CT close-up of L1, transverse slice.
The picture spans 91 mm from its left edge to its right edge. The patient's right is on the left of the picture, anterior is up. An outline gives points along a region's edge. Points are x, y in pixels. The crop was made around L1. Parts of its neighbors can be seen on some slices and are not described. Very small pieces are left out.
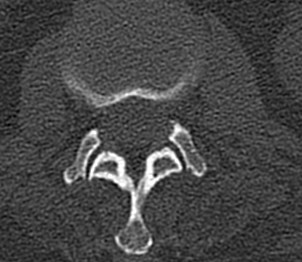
The slice cuts L1 through the vertebral body, both laminae, both inferior articular processes and the spinous process.
Position of the vertebral body of L1: outline 65,72 73,73 102,95 132,85 165,92 186,73 194,72 196,77 188,81 193,83 172,97 157,101 132,97 117,104 98,106 83,94 69,90 63,82.
Right lamina of L1: outline 109,150 126,159 127,173 136,183 137,193 130,195 112,182 101,178 108,161.
Position of the left lamina of L1: outline 157,149 162,149 163,156 174,174 162,180 150,191 137,193 135,184 142,176 146,156.
Position of the right inferior articular process of L1: outline 103,150 109,150 105,171 101,178 90,180 92,159.
Left inferior articular process of L1: outline 165,146 173,148 184,163 184,169 180,173 173,173 163,157 162,149.
The spinous process of L1 is at outline 143,191 149,191 149,195 142,214 151,231 153,245 145,254 130,254 126,253 114,238 128,216 130,195.